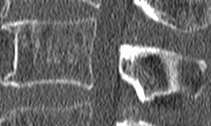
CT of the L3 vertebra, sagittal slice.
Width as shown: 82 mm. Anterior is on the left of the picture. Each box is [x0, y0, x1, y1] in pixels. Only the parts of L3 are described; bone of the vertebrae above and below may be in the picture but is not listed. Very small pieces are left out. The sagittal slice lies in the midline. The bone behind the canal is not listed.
Vertebral body of L3: box [1, 12, 97, 90].
- Of L3, the slice shows the vertebral body.
- The bony canal measures about 10 mm from front to back in the midline.